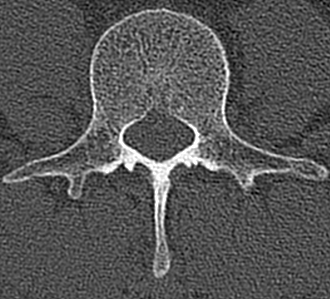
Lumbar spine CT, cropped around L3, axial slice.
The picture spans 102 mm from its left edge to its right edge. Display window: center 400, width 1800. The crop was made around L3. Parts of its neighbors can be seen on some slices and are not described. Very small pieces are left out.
Parts of L3 on this slice: the vertebral body, both pedicles, both transverse processes, both laminae with the pars regions and the spinous process. Widths on this slice: right pedicle about 12 mm, left pedicle about 12 mm. The interpedicular distance on this slice is about 21 mm.